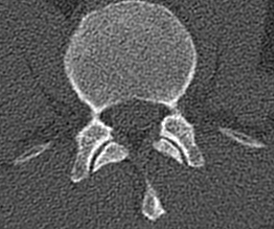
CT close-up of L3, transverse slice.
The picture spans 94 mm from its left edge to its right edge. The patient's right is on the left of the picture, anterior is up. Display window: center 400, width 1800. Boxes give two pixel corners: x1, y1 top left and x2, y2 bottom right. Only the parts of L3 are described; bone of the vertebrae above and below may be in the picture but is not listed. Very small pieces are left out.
Parts of L3 on this slice: the vertebral body, the left pedicle, both transverse processes and both superior articular processes.
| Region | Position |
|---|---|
| vertebral body of L3 | box x1=63 y1=0 x2=199 y2=111 |
| left pedicle of L3 | box x1=167 y1=103 x2=182 y2=116 |
| right transverse process of L3 | box x1=16 y1=143 x2=50 y2=164 |
| left transverse process of L3 | box x1=221 y1=128 x2=263 y2=148 |
| right superior articular process of L3 | box x1=70 y1=120 x2=114 y2=183 |
| left superior articular process of L3 | box x1=160 y1=116 x2=206 y2=168 |